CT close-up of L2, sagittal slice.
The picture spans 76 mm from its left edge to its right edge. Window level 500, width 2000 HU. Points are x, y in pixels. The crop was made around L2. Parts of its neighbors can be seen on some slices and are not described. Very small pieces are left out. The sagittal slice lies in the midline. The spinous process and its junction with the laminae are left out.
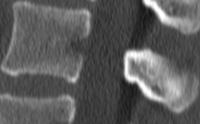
Of L2, the slice shows the vertebral body. The body is about 30 mm high at the front, 25 mm centrally and 28 mm at the back. The bony canal measures about 16 mm from front to back in the midline.
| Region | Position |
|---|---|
| vertebral body of L2 | (44, 41) |